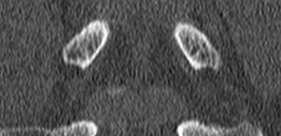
Lumbar spine CT, cropped around L4, coronal slice.
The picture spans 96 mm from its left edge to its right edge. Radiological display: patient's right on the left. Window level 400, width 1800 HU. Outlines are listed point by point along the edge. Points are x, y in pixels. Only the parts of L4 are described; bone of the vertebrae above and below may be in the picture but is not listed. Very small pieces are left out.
The vertebral body of L4 is at outline 110,87 126,87 127,91 120,95 110,94 107,92.
Position of the right pedicle of L4: outline 91,19 107,23 111,37 106,47 87,71 66,65 63,46.
Position of the left pedicle of L4: outline 179,22 193,23 208,35 219,54 217,70 197,71 188,65 172,34 174,24.
Parts of L4 on this slice: the vertebral body and both pedicles. Widths on this slice: right pedicle about 12 mm, left pedicle about 11 mm. The interpedicular distance on this slice is about 25 mm.